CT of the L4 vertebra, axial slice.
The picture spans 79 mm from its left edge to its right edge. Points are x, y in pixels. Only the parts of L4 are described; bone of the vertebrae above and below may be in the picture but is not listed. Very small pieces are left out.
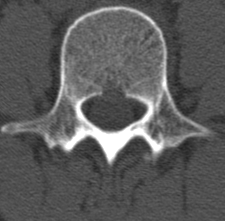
The slice cuts L4 through the vertebral body, both pedicles, both transverse processes and both laminae with the pars regions. On this slice the right pedicle is about 10 mm wide and the left pedicle about 10 mm. The interpedicular distance on this slice is about 21 mm.
{"vertebral body of L4": "(116, 50)", "right pedicle of L4": "(67, 106)", "left pedicle of L4": "(163, 107)", "right transverse process of L4": "(34, 126)", "left transverse process of L4": "(191, 129)", "right lamina and pars region of L4": "(66, 134)", "left lamina and pars region of L4": "(159, 135)"}